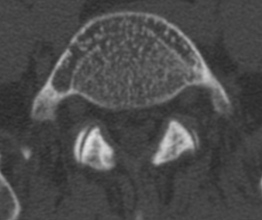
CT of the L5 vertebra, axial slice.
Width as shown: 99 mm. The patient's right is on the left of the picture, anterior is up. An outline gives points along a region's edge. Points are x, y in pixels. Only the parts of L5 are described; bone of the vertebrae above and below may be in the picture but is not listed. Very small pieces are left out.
Of L5, the slice shows the vertebral body, both pedicles, the right transverse process, both laminae with the pars regions and both inferior articular processes.
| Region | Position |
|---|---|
| vertebral body of L5 | outline 112,10 147,11 174,21 217,76 141,111 105,110 79,97 63,99 44,86 78,27 |
| right pedicle of L5 | outline 43,84 64,98 54,110 43,110 42,106 34,99 |
| left pedicle of L5 | outline 215,75 229,98 226,108 216,108 207,90 201,87 |
| right transverse process of L5 | outline 33,98 44,107 38,120 30,120 |
| right lamina and pars region of L5 | outline 93,127 101,132 103,137 115,149 116,166 110,170 95,168 97,162 96,139 92,133 89,133 |
| left lamina and pars region of L5 | outline 171,119 178,120 188,128 195,142 195,149 191,148 187,137 186,153 174,162 155,167 151,157 159,147 168,120 |
| right inferior articular process of L5 | outline 88,133 93,133 96,138 97,163 95,167 88,166 81,160 84,139 |
| left inferior articular process of L5 | outline 186,137 189,138 191,147 195,149 195,154 186,152 |